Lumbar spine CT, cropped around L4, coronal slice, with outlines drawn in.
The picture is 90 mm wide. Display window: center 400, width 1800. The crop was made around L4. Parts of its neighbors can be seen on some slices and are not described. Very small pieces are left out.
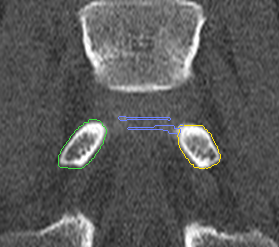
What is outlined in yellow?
The left pedicle of L4.
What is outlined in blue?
The vertebral body of L4.
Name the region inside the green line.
The right pedicle of L4.